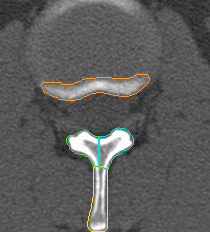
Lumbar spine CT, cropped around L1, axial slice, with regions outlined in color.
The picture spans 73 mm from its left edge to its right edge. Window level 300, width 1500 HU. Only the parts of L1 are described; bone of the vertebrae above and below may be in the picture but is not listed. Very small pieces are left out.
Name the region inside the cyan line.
The left lamina of L1.
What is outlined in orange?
The vertebral body of L1.
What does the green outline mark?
The right lamina of L1.
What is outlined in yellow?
The spinous process of L1.